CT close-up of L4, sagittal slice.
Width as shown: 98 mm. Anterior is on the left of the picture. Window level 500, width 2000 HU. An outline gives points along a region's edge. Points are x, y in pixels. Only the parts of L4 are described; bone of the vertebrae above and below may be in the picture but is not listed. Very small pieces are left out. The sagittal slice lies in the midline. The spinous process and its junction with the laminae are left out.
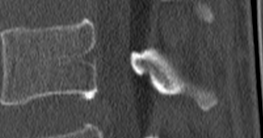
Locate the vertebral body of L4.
Outline 85,18 97,26 94,57 100,96 95,101 50,96 17,107 0,105 0,31 13,25 65,25.
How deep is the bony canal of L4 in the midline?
The bony canal measures about 12 mm from front to back in the midline.